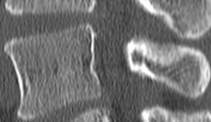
Lumbar spine CT, cropped around L5, sagittal slice.
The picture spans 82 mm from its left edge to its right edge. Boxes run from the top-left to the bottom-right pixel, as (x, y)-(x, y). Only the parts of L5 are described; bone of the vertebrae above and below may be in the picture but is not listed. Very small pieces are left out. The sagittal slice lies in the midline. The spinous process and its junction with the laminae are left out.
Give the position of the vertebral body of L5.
Box (3, 22)-(103, 120).